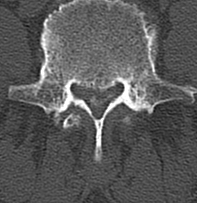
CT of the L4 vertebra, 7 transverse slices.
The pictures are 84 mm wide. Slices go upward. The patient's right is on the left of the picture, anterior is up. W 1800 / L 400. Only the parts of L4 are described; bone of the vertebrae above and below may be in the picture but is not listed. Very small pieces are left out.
Image 1, axial, parts of L4: the right inferior articular process and the spinous process.
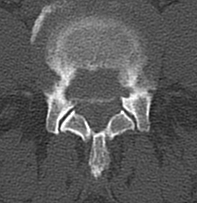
Image 2, axial, parts of L4: both laminae, both inferior articular processes and the spinous process.
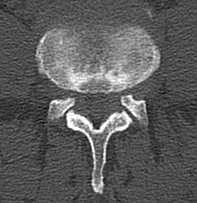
Image 3, axial, parts of L4: the vertebral body, both laminae, the left inferior articular process and the spinous process.
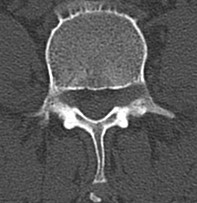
Image 4, axial, parts of L4: the vertebral body, both pedicles, the left transverse process, both laminae with the pars regions and the spinous process.
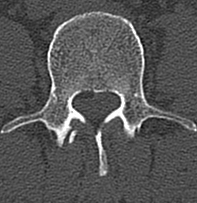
Image 5, axial, parts of L4: the vertebral body, both pedicles, both transverse processes, both superior articular processes, both laminae with the pars regions and the spinous process.
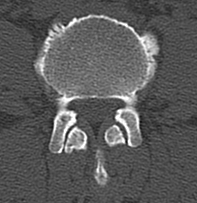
Image 6, axial, parts of L4: the vertebral body, both pedicles and both superior articular processes.
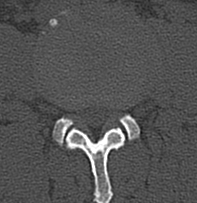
Image 7, axial, parts of L4: both superior articular processes.
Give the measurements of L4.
- On image 5 the right pedicle is about 10 mm wide and the left pedicle about 11 mm.
- The interpedicular distance on image 5 is about 20 mm.
- The bony canal measures about 12 mm from front to back in the midline.
- The vertebral body measures about 42 mm across at its waist and 35 mm from front to back.